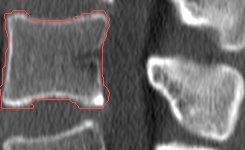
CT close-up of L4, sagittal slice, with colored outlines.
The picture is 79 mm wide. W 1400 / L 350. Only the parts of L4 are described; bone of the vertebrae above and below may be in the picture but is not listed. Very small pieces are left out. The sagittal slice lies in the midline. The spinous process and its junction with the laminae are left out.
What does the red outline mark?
The vertebral body of L4.